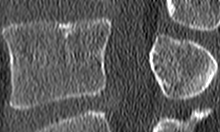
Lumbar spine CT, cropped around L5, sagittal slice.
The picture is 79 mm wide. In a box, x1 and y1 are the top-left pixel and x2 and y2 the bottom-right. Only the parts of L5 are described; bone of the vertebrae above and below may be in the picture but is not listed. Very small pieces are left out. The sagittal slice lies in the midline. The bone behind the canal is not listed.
The slice cuts L5 through the vertebral body. The bony canal measures about 15 mm from front to back in the midline.
Position of the vertebral body of L5: box x1=0 y1=17 x2=113 y2=108.